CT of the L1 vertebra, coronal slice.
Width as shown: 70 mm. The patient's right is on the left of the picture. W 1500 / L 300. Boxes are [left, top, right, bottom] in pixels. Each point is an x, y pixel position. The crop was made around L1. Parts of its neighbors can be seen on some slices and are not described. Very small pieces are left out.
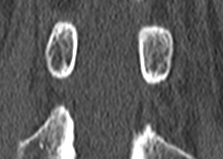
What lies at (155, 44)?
The left pedicle of L1.
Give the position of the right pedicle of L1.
Box [44, 20, 78, 78].
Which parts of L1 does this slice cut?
Both pedicles.
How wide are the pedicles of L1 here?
On this slice the right pedicle is about 10 mm wide and the left pedicle about 12 mm.